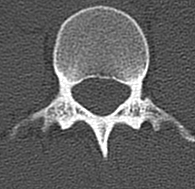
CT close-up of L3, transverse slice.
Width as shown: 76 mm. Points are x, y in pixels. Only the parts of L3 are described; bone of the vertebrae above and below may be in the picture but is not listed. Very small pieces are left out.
The slice cuts L3 through the vertebral body, both pedicles, both transverse processes, both laminae with the pars regions and the spinous process. On this slice the right pedicle is about 5 mm wide and the left pedicle about 5 mm. On this slice the pedicles lie about 22 mm apart.
{"vertebral body of L3": "(103, 42)", "right pedicle of L3": "(64, 95)", "left pedicle of L3": "(136, 95)", "right transverse process of L3": "(34, 116)", "left transverse process of L3": "(165, 117)", "right lamina and pars region of L3": "(65, 115)", "left lamina and pars region of L3": "(134, 115)", "spinous process of L3": "(102, 141)"}